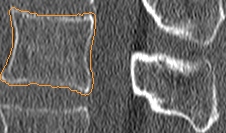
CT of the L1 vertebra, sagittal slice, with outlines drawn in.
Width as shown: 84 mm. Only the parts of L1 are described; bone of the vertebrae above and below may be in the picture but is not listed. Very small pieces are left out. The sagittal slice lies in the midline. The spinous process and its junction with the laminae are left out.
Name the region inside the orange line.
The vertebral body of L1.